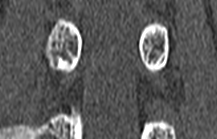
Lumbar spine CT, cropped around L2, coronal slice.
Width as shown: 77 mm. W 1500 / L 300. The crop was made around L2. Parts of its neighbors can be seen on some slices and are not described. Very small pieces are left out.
The slice cuts L2 through both pedicles. Widths on this slice: right pedicle about 13 mm, left pedicle about 11 mm.